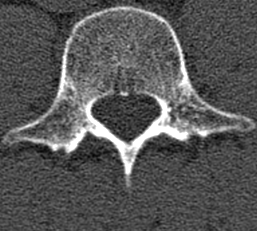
CT of the L4 vertebra, axial slice.
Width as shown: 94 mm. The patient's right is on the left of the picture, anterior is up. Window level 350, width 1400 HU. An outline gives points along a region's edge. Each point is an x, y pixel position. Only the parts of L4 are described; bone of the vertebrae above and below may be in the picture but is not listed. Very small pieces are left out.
Of L4, the slice shows the vertebral body, both pedicles, both transverse processes, both laminae with the pars regions and the spinous process. On this slice the right pedicle is about 14 mm wide and the left pedicle about 15 mm.
Vertebral body of L4: outline (115, 4) (141, 5) (171, 21) (194, 87) (165, 100) (117, 96) (98, 103) (56, 90) (71, 26).
The right pedicle of L4 is at outline (57, 90) (96, 102) (92, 109) (94, 117) (47, 121) (44, 114) (55, 98).
Position of the left pedicle of L4: outline (189, 87) (194, 87) (211, 106) (204, 113) (159, 112) (159, 107) (155, 100) (180, 94).
The right transverse process of L4 is at outline (43, 115) (48, 121) (43, 139) (39, 143) (20, 142) (12, 146) (2, 143) (2, 137) (9, 129) (31, 122).
Left transverse process of L4: outline (210, 106) (232, 114) (249, 116) (256, 123) (255, 130) (248, 133) (232, 130) (210, 134) (205, 126) (204, 113).
Position of the right lamina and pars region of L4: outline (93, 117) (129, 142) (129, 158) (119, 158) (110, 142) (95, 138) (90, 134) (86, 136) (79, 149) (73, 152) (70, 149) (61, 149) (55, 153) (39, 144) (43, 138) (48, 121).
Position of the left lamina and pars region of L4: outline (178, 111) (181, 113) (204, 113) (205, 125) (210, 134) (206, 138) (193, 135) (188, 142) (176, 141) (166, 135) (161, 135) (148, 141) (137, 157) (129, 157) (129, 142) (151, 121) (160, 113).
Spinous process of L4: outline (129, 157) (137, 157) (131, 177) (131, 188) (127, 189) (120, 158).